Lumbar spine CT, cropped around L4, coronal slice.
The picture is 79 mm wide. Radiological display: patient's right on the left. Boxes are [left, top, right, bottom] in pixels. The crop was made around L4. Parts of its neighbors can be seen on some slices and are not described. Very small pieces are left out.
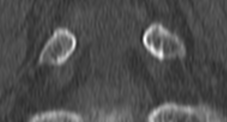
Of L4, the slice shows both pedicles. On this slice the right pedicle is about 10 mm wide and the left pedicle about 13 mm.
The right pedicle of L4 is at box [38, 27, 78, 66].
The left pedicle of L4 is at box [143, 22, 186, 63].